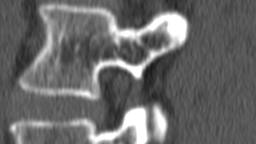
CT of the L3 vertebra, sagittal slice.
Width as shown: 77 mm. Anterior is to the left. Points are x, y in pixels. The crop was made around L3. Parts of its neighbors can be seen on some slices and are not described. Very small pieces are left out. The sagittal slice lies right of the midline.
- The slice cuts L3 through the vertebral body, the right pedicle, the right superior articular process, the right lamina and pars region and the right inferior articular process.
The vertebral body of L3 is at (71, 59).
Position of the right pedicle of L3: (121, 53).
Position of the right superior articular process of L3: (171, 29).
Position of the right lamina and pars region of L3: (148, 49).
Right inferior articular process of L3: (159, 118).